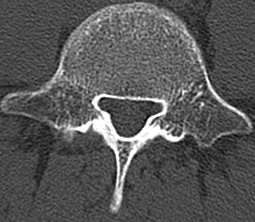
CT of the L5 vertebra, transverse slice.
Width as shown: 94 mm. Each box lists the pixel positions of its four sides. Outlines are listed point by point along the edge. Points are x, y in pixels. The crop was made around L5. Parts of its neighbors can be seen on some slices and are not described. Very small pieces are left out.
Vertebral body of L5: box left=54, top=1, right=214, bottom=104.
Right pedicle of L5: box left=43, top=74, right=100, bottom=110.
Position of the left pedicle of L5: box left=158, top=90, right=221, bottom=118.
The right transverse process of L5 is at box left=1, top=89, right=44, bottom=117.
Left transverse process of L5: box left=208, top=99, right=253, bottom=134.
The right lamina and pars region of L5 is at box left=32, top=106, right=125, bottom=151.
The left lamina and pars region of L5 is at box left=123, top=113, right=225, bottom=153.
Position of the spinous process of L5: outline (113, 150) (136, 153) (126, 174) (122, 208) (119, 213) (110, 213) (108, 207) (114, 194) (116, 179).
Parts of L5 on this slice: the vertebral body, both pedicles, both transverse processes, both laminae with the pars regions and the spinous process.